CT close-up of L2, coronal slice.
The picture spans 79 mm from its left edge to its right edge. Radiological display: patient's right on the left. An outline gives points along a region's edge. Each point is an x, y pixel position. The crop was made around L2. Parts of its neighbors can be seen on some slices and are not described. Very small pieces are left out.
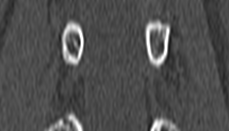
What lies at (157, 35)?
The left pedicle of L2.
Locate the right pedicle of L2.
Outline 67,20 76,20 83,29 84,53 80,64 65,64 61,57 60,38.
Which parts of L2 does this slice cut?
Both pedicles.
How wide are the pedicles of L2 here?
Widths on this slice: right pedicle about 8 mm, left pedicle about 9 mm.